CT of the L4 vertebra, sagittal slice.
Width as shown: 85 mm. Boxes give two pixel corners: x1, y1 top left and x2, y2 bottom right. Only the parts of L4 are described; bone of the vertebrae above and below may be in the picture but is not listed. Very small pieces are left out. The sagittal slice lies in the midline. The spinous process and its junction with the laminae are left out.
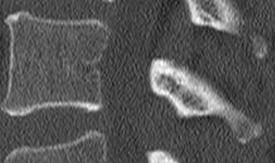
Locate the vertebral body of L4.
Box x1=0 y1=12 x2=112 y2=118.
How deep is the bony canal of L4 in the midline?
Midline anteroposterior diameter of the bony canal: about 15 mm.